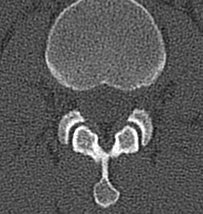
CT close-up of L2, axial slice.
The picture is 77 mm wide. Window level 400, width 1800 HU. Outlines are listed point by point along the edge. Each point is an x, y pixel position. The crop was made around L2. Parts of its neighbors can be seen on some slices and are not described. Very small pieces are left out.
Right lamina of L2: outline 89,129 99,136 99,143 105,151 105,162 94,161 90,157 73,151 72,146.
Position of the left lamina of L2: outline 124,127 131,146 136,153 123,154 119,158 112,158 105,162 105,152 110,149 114,141 114,134.
Position of the right inferior articular process of L2: outline 79,124 87,124 90,130 72,146 71,133.
Position of the left inferior articular process of L2: outline 126,125 133,126 139,134 140,147 138,152 131,147 125,129.
The spinous process of L2 is at outline 95,161 108,163 109,178 121,193 117,203 108,208 98,206 93,198 93,185 101,176 101,167.
Findings: The slice cuts L2 through both laminae, both inferior articular processes and the spinous process.